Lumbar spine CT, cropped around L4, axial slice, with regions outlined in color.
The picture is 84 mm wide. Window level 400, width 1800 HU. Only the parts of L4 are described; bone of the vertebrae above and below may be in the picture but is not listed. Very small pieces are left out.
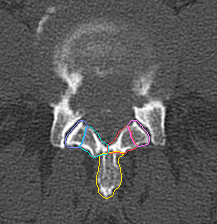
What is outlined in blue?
The right inferior articular process of L4.
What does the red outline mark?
The left lamina of L4.
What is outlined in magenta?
The left inferior articular process of L4.
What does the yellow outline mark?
The spinous process of L4.
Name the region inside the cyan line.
The right lamina of L4.